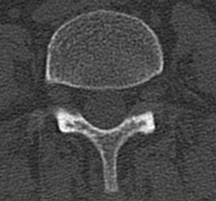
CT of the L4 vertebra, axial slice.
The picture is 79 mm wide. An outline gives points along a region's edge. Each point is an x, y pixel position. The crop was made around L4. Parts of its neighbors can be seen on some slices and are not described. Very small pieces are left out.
- Parts of L4 on this slice: the vertebral body, both laminae and the spinous process.
Vertebral body of L4: outline 101,8 127,11 153,27 164,49 162,77 114,92 47,85 50,37 66,19.
Position of the right lamina of L4: outline 55,107 68,107 97,125 107,127 108,146 93,146 80,134 58,131 51,114.
Left lamina of L4: outline 147,109 155,113 156,128 153,133 136,134 124,146 108,146 107,126 120,122 131,113.
The spinous process of L4 is at outline 94,146 123,146 117,156 119,190 114,193 104,193 104,166.